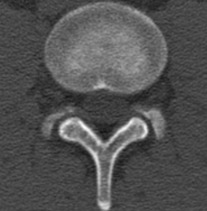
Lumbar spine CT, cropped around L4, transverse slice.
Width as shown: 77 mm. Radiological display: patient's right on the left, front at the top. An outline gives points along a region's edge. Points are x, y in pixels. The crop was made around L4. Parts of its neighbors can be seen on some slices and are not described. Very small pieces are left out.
- Of L4, the slice shows the vertebral body, both laminae, both inferior articular processes and the spinous process.
Vertebral body of L4: outline 101,0 146,9 169,42 165,73 141,95 78,96 48,75 43,44 54,21.
The right lamina of L4 is at outline 72,115 80,116 105,139 106,151 90,156 80,146 61,140 66,136 70,126 70,121 65,119.
The left lamina of L4 is at outline 129,117 142,118 137,122 137,127 144,140 135,142 119,156 106,151 105,139.
Position of the right inferior articular process of L4: outline 65,119 70,120 69,131 66,137 59,138 57,125.
The left inferior articular process of L4 is at outline 143,119 149,124 150,129 147,139 142,139 137,128 137,121.
The spinous process of L4 is at outline 100,151 111,151 118,156 112,180 114,183 111,196 114,200 108,210 100,210 94,200 97,188 96,174 90,156.